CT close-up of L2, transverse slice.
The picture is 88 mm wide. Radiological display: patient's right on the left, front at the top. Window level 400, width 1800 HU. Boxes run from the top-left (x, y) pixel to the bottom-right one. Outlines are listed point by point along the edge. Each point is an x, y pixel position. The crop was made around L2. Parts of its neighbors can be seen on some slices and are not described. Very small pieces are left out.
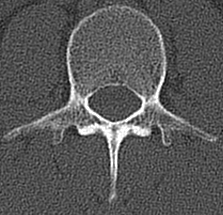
The slice cuts L2 through the vertebral body, both pedicles, both transverse processes, both laminae with the pars regions and the spinous process. On this slice the pedicles lie about 20 mm apart.
{"vertebral body of L2": "box (65, 4) to (168, 98)", "right pedicle of L2": "box (53, 92) to (94, 112)", "left pedicle of L2": "box (134, 97) to (173, 115)", "right transverse process of L2": "outline 45,116 42,129 35,129 12,139 4,138 14,128", "left transverse process of L2": "outline 173,114 217,137 217,140 209,142 192,132 178,130 174,125", "right lamina and pars region of L2": "box (43, 110) to (113, 144)", "left lamina and pars region of L2": "box (113, 113) to (175, 147)", "spinous process of L2": "box (106, 140) to (123, 202)"}